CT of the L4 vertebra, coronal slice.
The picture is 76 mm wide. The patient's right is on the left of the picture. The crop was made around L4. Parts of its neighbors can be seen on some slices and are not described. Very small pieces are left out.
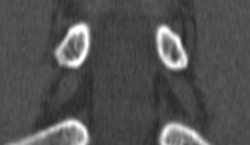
Findings: Parts of L4 on this slice: both pedicles. On this slice the pedicles lie about 20 mm apart.